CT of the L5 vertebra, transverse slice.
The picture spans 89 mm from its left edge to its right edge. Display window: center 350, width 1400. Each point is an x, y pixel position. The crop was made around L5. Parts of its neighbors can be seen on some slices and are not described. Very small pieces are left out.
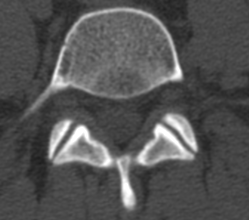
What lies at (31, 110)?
The right transverse process of L5.
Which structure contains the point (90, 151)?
The right lamina and pars region of L5.
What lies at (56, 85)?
The right pedicle of L5.
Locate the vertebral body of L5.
(115, 52).